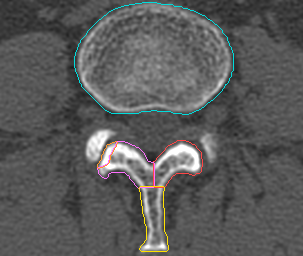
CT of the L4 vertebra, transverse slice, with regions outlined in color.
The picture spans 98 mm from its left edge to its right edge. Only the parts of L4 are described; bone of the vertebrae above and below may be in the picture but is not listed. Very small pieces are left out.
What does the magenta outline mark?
The right lamina of L4.
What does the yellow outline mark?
The spinous process of L4.
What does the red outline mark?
The left lamina of L4.
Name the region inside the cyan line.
The vertebral body of L4.
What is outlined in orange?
The right inferior articular process of L4.